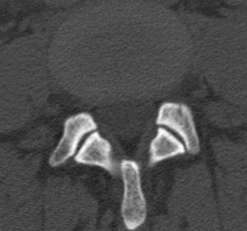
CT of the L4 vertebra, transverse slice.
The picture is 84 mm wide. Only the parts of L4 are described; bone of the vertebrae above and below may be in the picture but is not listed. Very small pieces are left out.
Of L4, the slice shows both laminae, both inferior articular processes and the spinous process.